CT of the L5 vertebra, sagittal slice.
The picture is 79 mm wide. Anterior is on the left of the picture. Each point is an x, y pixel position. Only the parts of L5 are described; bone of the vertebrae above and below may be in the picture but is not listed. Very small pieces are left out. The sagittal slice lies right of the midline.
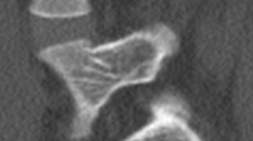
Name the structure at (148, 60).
The right lamina and pars region of L5.
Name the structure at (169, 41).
The right superior articular process of L5.
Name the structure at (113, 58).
The right pedicle of L5.
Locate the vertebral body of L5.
(73, 62).
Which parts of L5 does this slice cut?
The vertebral body, the right pedicle, the right superior articular process and the right lamina and pars region.